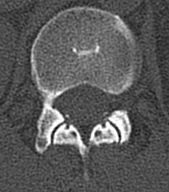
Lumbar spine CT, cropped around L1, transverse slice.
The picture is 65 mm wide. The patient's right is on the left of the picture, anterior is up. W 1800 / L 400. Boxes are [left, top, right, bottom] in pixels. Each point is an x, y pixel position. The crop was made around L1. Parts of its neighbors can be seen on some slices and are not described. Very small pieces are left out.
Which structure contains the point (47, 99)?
The right pedicle of L1.
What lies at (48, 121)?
The right superior articular process of L1.
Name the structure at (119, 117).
The left superior articular process of L1.
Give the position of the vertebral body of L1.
Box [29, 6, 136, 97].
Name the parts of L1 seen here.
The vertebral body, the right pedicle and both superior articular processes.